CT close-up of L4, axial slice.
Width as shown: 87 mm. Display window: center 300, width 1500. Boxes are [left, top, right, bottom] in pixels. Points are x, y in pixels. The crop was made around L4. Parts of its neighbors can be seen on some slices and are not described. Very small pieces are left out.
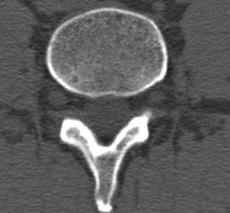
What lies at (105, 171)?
The spinous process of L4.
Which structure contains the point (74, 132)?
The right lamina of L4.
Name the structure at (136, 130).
The left lamina of L4.
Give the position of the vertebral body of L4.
Box [46, 6, 169, 99].
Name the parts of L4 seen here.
The vertebral body, both laminae and the spinous process.